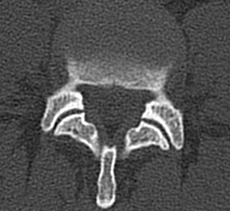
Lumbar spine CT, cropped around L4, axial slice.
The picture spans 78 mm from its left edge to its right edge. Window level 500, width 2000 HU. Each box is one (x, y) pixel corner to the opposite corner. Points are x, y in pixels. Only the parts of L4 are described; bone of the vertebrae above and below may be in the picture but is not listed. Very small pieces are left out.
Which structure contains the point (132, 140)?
The left lamina of L4.
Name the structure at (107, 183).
The spinous process of L4.
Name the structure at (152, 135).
The left inferior articular process of L4.
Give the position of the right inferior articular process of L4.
Box (54, 112) to (88, 137).
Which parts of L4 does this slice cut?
Both laminae, both inferior articular processes and the spinous process.